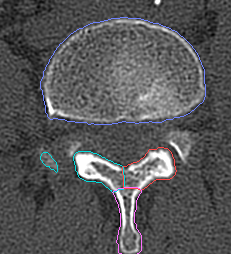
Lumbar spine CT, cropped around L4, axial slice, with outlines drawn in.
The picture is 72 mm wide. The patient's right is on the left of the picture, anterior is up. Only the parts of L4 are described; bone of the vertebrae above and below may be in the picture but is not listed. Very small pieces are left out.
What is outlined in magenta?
The spinous process of L4.
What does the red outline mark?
The left lamina of L4.
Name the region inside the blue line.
The vertebral body of L4.